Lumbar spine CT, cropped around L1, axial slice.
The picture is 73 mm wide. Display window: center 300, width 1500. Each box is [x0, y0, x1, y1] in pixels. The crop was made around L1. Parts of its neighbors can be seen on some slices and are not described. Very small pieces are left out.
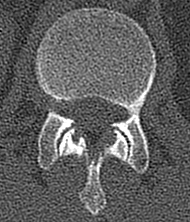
Of L1, the slice shows the vertebral body, both pedicles and both superior articular processes.
Position of the vertebral body of L1: box [35, 7, 158, 107].
Position of the right pedicle of L1: box [48, 100, 59, 117].
The left pedicle of L1 is at box [123, 103, 143, 121].
The right superior articular process of L1 is at box [37, 115, 75, 170].
The left superior articular process of L1 is at box [112, 117, 150, 174].